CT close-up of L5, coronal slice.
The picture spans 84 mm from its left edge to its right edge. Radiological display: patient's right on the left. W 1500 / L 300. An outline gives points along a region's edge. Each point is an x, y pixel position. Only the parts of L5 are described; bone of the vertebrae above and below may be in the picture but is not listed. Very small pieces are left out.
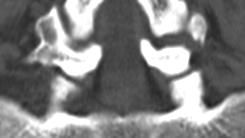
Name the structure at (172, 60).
The left lamina and pars region of L5.
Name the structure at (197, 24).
The left superior articular process of L5.
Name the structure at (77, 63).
The right lamina and pars region of L5.
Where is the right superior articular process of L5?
Outline (52, 5) (59, 8) (59, 17) (72, 38) (72, 46) (46, 46) (36, 34) (36, 19) (45, 14).